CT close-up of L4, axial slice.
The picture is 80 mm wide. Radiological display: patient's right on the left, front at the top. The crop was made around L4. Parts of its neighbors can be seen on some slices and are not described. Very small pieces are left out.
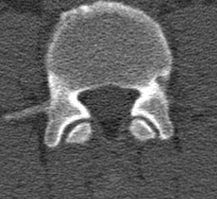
- The slice cuts L4 through the vertebral body, both pedicles, the right transverse process, both superior articular processes and the right lamina and pars region.